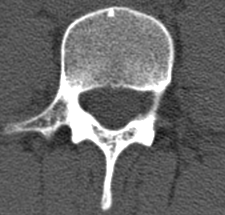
Lumbar spine CT, cropped around L4, axial slice.
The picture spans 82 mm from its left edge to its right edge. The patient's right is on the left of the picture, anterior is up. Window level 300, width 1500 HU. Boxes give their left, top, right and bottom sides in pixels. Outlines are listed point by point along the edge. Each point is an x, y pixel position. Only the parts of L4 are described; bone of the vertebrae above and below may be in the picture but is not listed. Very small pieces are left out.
Position of the vertebral body of L4: box left=60, top=5, right=175, bottom=92.
Right pedicle of L4: box left=45, top=85, right=90, bottom=116.
Position of the left pedicle of L4: outline (163, 89) (166, 89) (162, 96) (162, 103) (157, 116) (146, 115) (153, 105) (153, 92).
Position of the right transverse process of L4: box left=2, top=110, right=47, bottom=135.
The right lamina and pars region of L4 is at box left=41, top=113, right=112, bottom=155.
Left lamina and pars region of L4: box left=111, top=115, right=159, bottom=157.
Spinous process of L4: box left=100, top=153, right=118, bottom=213.
Findings: The slice cuts L4 through the vertebral body, both pedicles, the right transverse process, both laminae with the pars regions and the spinous process. Width of the right pedicle on this slice: about 8 mm.